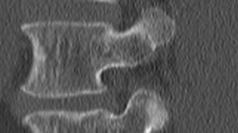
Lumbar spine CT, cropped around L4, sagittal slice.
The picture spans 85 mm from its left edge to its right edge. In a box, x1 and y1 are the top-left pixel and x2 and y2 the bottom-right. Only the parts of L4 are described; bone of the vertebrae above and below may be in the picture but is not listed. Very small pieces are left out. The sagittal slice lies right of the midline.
The slice cuts L4 through the vertebral body, the right pedicle, the right superior articular process and the right lamina and pars region.
Vertebral body of L4: box x1=19 y1=20 x2=117 y2=99.
Position of the right pedicle of L4: box x1=106 y1=30 x2=124 y2=69.
The right superior articular process of L4 is at box x1=133 y1=6 x2=177 y2=47.
Right lamina and pars region of L4: box x1=124 y1=27 x2=157 y2=71.